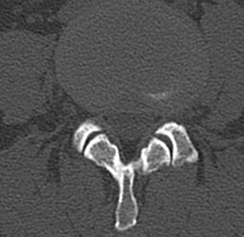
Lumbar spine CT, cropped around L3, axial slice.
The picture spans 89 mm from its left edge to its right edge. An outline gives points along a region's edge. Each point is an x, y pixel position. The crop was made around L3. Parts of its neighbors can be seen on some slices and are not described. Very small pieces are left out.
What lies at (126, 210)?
The spinous process of L3.
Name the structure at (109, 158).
The right lamina of L3.
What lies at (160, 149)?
The left inferior articular process of L3.
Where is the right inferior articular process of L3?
Outline 99,134 105,134 109,139 94,162 89,161 83,156 85,146 91,138.
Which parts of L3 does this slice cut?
Both laminae, both inferior articular processes and the spinous process.